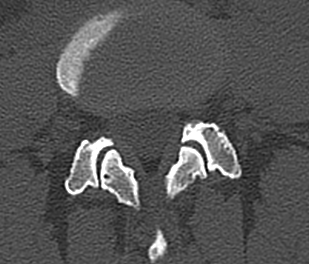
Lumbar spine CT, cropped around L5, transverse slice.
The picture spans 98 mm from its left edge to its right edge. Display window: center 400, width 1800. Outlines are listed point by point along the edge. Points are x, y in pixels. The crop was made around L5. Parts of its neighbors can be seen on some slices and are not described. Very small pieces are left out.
Position of the right superior articular process of L5: outline 100,135 111,137 115,146 103,149 98,156 100,187 96,189 89,186 80,195 69,195 64,189 64,179 69,174 77,146 83,138 94,141.
The left superior articular process of L5 is at outline 193,121 210,121 226,132 237,149 242,178 231,180 217,170 209,172 200,144 180,141 185,124.
The slice cuts L5 through both superior articular processes.